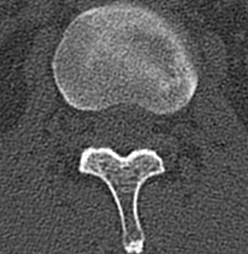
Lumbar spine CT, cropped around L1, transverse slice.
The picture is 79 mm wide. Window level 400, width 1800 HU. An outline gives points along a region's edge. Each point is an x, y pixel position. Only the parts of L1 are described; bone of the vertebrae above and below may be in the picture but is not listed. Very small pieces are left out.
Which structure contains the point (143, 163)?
The left lamina of L1.
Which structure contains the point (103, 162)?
The right lamina of L1.
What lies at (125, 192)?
The spinous process of L1.
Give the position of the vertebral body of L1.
Outline (117, 0) (154, 6) (187, 33) (201, 83) (179, 113) (157, 117) (136, 107) (81, 113) (57, 92) (49, 64) (62, 30) (83, 8).